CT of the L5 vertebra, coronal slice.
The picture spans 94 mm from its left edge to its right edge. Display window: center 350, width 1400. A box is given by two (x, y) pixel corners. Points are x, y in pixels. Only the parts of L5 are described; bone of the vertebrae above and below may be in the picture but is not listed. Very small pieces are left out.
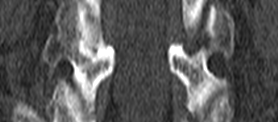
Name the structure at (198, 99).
The left inferior articular process of L5.
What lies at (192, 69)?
The left lamina and pars region of L5.
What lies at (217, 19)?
The left superior articular process of L5.
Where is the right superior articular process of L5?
Box (54, 2)-(103, 35).
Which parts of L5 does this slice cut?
Both superior articular processes, both laminae with the pars regions and both inferior articular processes.